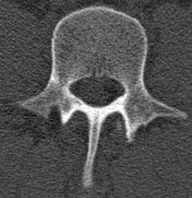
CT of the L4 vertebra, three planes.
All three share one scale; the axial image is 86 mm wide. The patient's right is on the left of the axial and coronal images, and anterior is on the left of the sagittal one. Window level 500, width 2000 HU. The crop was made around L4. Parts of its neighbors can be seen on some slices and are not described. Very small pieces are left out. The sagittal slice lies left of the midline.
Image 1, axial, parts of L4: the vertebral body, both pedicles, both transverse processes, the left superior articular process, both laminae with the pars regions and the spinous process.
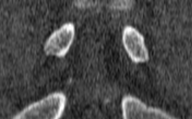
Image 2, coronal, parts of L4: both pedicles.
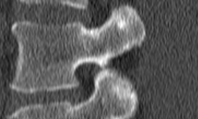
Image 3, sagittal, parts of L4: the vertebral body, the left pedicle, the left superior articular process and the left lamina and pars region.
Summary: Widths on image 1: right pedicle about 11 mm, left pedicle about 10 mm. The interpedicular distance on image 1 is about 23 mm. The bony canal measures about 13 mm from front to back in the midline.